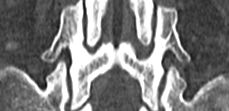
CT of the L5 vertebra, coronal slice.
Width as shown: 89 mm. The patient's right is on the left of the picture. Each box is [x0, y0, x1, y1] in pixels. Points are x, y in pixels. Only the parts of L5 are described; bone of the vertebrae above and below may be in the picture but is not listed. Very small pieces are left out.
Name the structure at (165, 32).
The left superior articular process of L5.
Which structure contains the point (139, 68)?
The left lamina and pars region of L5.
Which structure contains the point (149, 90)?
The left inferior articular process of L5.
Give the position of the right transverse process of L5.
Box [6, 41, 26, 49].
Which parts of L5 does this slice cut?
The right transverse process, both superior articular processes, both laminae with the pars regions and both inferior articular processes.